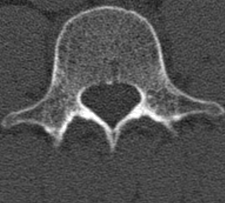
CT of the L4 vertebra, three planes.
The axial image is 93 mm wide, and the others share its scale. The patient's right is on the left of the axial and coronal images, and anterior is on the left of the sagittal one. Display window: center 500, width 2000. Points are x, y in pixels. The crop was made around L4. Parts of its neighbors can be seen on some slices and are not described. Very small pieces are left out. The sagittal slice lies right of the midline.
Image 1, axial, parts of L4: vertebral body of L4 at (107, 44); right pedicle of L4 at (58, 93); left pedicle of L4 at (165, 89); right transverse process of L4 at (29, 115); left transverse process of L4 at (189, 105); right superior articular process of L4 at (57, 134); right lamina and pars region of L4 at (53, 116); left lamina and pars region of L4 at (161, 111); spinous process of L4 at (112, 142).
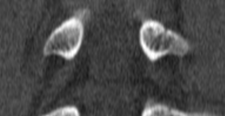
Image 2, coronal, parts of L4: vertebral body of L4 at (82, 15); right pedicle of L4 at (65, 41); left pedicle of L4 at (156, 40); left transverse process of L4 at (185, 45).
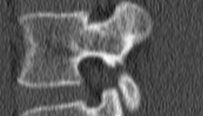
Image 3, sagittal, parts of L4: vertebral body of L4 at (52, 55); right pedicle of L4 at (92, 44); right superior articular process of L4 at (132, 23); right lamina and pars region of L4 at (115, 51); right inferior articular process of L4 at (131, 94).
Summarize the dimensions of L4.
On image 1 the right pedicle is about 14 mm wide and the left pedicle about 15 mm. On image 1 the pedicles lie about 24 mm apart. The bony canal measures about 15 mm from front to back in the midline.